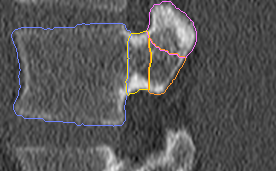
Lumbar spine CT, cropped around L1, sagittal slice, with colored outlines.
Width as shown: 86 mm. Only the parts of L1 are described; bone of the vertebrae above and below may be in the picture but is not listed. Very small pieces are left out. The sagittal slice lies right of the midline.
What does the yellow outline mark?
The right pedicle of L1.
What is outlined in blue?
The vertebral body of L1.
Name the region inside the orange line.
The right lamina and pars region of L1.
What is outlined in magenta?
The right superior articular process of L1.